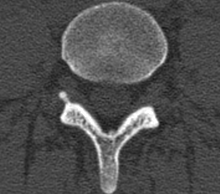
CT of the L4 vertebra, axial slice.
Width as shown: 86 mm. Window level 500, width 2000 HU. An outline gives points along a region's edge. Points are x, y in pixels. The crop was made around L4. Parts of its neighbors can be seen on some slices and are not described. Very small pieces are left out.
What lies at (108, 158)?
The spinous process of L4.
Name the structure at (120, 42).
The vertebral body of L4.
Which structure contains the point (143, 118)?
The left lamina of L4.
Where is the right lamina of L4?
Outline 60,92 66,93 72,102 90,110 102,127 111,128 109,148 95,148 85,133 72,125 61,123 59,118 63,104 59,99.